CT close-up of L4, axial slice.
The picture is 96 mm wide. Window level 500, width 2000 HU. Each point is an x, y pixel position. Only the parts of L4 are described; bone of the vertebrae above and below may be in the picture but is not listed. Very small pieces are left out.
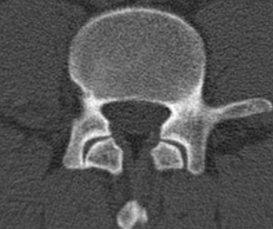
The vertebral body of L4 is at (144, 54).
The right pedicle of L4 is at (88, 106).
Left pedicle of L4: (195, 106).
Left transverse process of L4: (252, 106).
The right superior articular process of L4 is at (91, 127).
Position of the left superior articular process of L4: (174, 130).
The left lamina and pars region of L4 is at (205, 125).
- Parts of L4 on this slice: the vertebral body, both pedicles, the left transverse process, both superior articular processes and the left lamina and pars region.
- Widths on this slice: right pedicle about 8 mm, left pedicle about 13 mm.
- On this slice the pedicles lie about 24 mm apart.